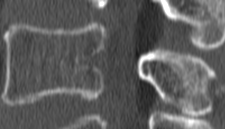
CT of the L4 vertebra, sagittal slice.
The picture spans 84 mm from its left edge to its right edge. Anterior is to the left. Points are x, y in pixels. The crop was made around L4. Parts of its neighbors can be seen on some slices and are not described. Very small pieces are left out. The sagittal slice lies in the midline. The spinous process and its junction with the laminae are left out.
The vertebral body of L4 is at (41, 62).
Parts of L4 on this slice: the vertebral body. Body height: about 31 mm anterior, 25 mm central, 29 mm posterior. Midline anteroposterior diameter of the bony canal: about 13 mm.